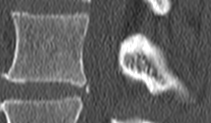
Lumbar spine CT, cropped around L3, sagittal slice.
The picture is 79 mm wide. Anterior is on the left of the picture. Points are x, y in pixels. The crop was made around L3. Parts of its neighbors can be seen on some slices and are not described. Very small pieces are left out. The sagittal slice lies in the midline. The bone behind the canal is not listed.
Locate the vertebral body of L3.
(47, 48).
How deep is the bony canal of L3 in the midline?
The bony canal measures about 13 mm from front to back in the midline.